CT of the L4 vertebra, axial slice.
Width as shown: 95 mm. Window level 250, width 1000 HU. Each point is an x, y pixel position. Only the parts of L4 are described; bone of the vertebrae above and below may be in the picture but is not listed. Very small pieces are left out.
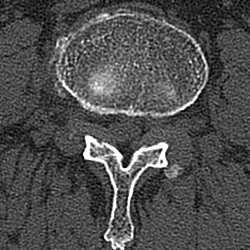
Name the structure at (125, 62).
The vertebral body of L4.
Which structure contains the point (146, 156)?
The left lamina of L4.
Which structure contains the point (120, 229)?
The spinous process of L4.
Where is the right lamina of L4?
(102, 152).